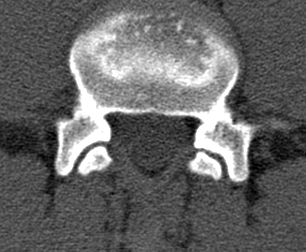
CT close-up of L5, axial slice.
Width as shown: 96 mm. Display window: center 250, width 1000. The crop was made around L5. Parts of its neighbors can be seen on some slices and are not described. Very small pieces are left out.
Of L5, the slice shows the vertebral body, both pedicles, both transverse processes and both superior articular processes.